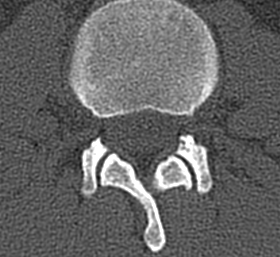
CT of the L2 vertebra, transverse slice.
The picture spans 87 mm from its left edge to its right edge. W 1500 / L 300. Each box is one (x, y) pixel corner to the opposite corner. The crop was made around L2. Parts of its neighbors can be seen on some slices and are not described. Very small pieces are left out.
Parts of L2 on this slice: both laminae, both inferior articular processes and the spinous process.
Right lamina of L2: box (109, 158) to (148, 198).
Left lamina of L2: box (152, 158) to (177, 191).
The right inferior articular process of L2 is at box (99, 153) to (120, 187).
Position of the left inferior articular process of L2: box (168, 155) to (193, 191).
The spinous process of L2 is at box (134, 196) to (166, 252).